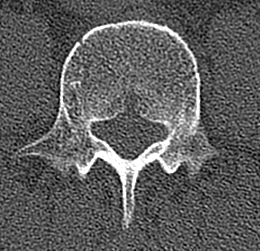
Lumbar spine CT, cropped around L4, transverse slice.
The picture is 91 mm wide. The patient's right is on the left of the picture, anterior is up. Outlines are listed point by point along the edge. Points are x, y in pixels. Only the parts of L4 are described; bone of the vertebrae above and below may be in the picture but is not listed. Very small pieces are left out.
Vertebral body of L4: outline (124, 19) (165, 24) (186, 40) (201, 74) (201, 117) (167, 127) (126, 119) (92, 123) (59, 107) (59, 78) (73, 44) (90, 28).
Right pedicle of L4: outline (59, 107) (91, 121) (93, 132) (101, 140) (79, 139) (51, 142) (47, 133) (54, 123).
Left pedicle of L4: outline (198, 117) (201, 117) (206, 134) (204, 145) (192, 143) (154, 144) (166, 135) (167, 126) (183, 124).
Position of the right transverse process of L4: outline (47, 134) (51, 140) (47, 158) (16, 155) (18, 147).
The left transverse process of L4 is at outline (206, 141) (209, 142) (213, 146) (213, 147) (219, 152) (217, 155) (213, 156) (212, 157) (208, 157) (206, 155) (204, 151) (204, 149) (202, 145) (203, 145).
The right lamina and pars region of L4 is at outline (78, 139) (104, 140) (127, 158) (127, 188) (121, 188) (117, 174) (102, 160) (86, 177) (79, 176) (74, 169) (62, 174) (51, 166) (46, 159) (52, 141).
Left lamina and pars region of L4: outline (169, 143) (201, 144) (209, 159) (194, 178) (189, 177) (185, 166) (175, 174) (167, 174) (154, 162) (140, 174) (135, 189) (127, 188) (127, 159) (133, 159) (149, 145).
The spinous process of L4 is at outline (123, 187) (135, 189) (134, 219) (128, 231) (124, 231) (122, 227) (121, 188).
- The slice cuts L4 through the vertebral body, both pedicles, both transverse processes, both laminae with the pars regions and the spinous process.
- Widths on this slice: right pedicle about 13 mm, left pedicle about 13 mm.
- On this slice the pedicles lie about 26 mm apart.